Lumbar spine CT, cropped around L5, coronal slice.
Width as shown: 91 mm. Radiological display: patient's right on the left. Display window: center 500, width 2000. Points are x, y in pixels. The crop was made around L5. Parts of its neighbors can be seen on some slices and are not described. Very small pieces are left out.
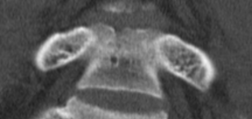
Vertebral body of L5: (130, 61).
Position of the right pedicle of L5: (62, 48).
Position of the left pedicle of L5: (188, 62).
The slice cuts L5 through the vertebral body and both pedicles.